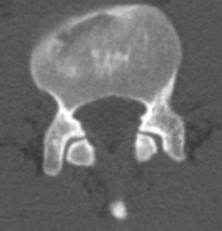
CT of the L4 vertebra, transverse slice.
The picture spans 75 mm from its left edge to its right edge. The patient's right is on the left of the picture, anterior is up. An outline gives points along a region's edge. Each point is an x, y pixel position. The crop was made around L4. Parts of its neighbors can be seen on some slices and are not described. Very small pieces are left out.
Of L4, the slice shows the vertebral body, both pedicles and both superior articular processes.
Position of the vertebral body of L4: outline 134,2 159,7 181,36 175,96 53,111 29,71 37,42 71,14.
The right pedicle of L4 is at outline 54,110 77,111 75,117 80,121 62,119 51,123.
Position of the left pedicle of L4: outline 171,95 174,95 174,111 180,116 171,116 166,113 146,113 142,105.
Right superior articular process of L4: outline 61,119 81,121 85,136 72,139 65,147 61,174 45,175 41,165 43,131 54,121.
Left superior articular process of L4: outline 143,113 167,113 180,120 187,136 187,161 168,158 156,134 137,131.